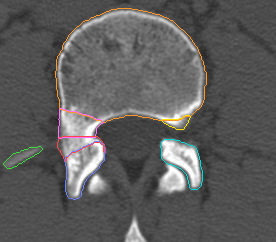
CT close-up of L4, transverse slice, with colored outlines.
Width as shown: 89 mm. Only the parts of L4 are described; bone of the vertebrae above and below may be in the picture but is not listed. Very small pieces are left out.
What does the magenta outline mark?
The right pedicle of L4.
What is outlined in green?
The right transverse process of L4.
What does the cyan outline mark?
The left superior articular process of L4.
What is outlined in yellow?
The left pedicle of L4.
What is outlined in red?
The right lamina and pars region of L4.
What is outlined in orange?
The vertebral body of L4.
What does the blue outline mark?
The right superior articular process of L4.